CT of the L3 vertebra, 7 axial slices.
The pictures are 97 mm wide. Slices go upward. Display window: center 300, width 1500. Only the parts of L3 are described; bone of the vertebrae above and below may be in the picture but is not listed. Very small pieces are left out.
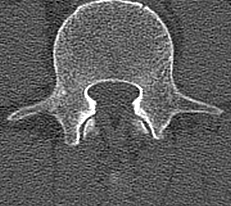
Image 1, axial, parts of L3: both inferior articular processes.
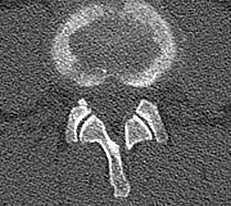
Image 2, axial, parts of L3: both laminae, both inferior articular processes and the spinous process.
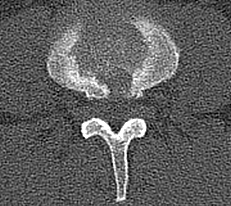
Image 3, axial, parts of L3: the vertebral body, both laminae and the spinous process.
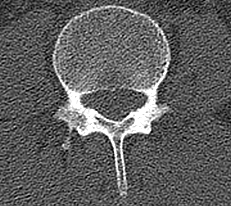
Image 4, axial, parts of L3: the vertebral body, both pedicles, both laminae with the pars regions and the spinous process.
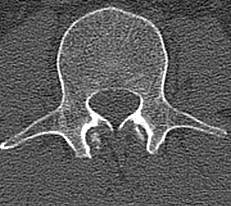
Image 5, axial, parts of L3: the vertebral body, both pedicles, both transverse processes, both superior articular processes and both laminae with the pars regions.
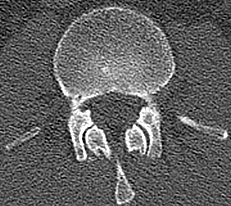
Image 6, axial, parts of L3: the vertebral body, both pedicles, both transverse processes, both superior articular processes and the right lamina and pars region.
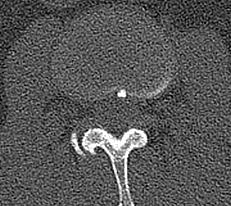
Image 7, axial, parts of L3: the right superior articular process.
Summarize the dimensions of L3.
- Widths on image 4: right pedicle about 7 mm, left pedicle about 5 mm.
- The interpedicular distance on image 4 is about 27 mm.
- Midline anteroposterior diameter of the bony canal: about 12 mm.
- The vertebral body measures about 48 mm across at its waist and 35 mm from front to back.